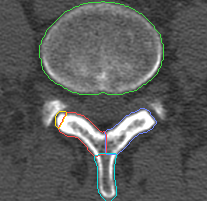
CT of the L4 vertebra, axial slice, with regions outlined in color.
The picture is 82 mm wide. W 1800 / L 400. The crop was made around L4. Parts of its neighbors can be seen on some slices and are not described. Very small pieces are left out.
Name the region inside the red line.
The right lamina of L4.
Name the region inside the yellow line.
The right inferior articular process of L4.
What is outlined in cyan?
The spinous process of L4.
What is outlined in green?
The vertebral body of L4.
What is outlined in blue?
The left lamina of L4.